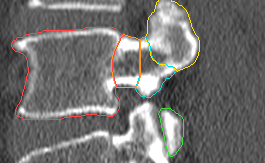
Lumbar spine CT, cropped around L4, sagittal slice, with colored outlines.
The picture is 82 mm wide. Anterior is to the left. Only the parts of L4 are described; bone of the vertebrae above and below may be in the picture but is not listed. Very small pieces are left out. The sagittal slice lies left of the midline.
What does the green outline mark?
The left inferior articular process of L4.
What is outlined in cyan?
The left lamina and pars region of L4.
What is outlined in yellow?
The left superior articular process of L4.
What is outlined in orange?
The left pedicle of L4.
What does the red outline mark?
The vertebral body of L4.